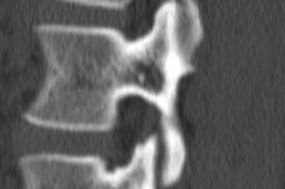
Lumbar spine CT, cropped around L2, sagittal slice.
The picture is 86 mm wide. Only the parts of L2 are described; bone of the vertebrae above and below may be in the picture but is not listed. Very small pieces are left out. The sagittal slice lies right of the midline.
- The slice cuts L2 through the vertebral body, the right pedicle, the right superior articular process, the right lamina and pars region and the right inferior articular process.